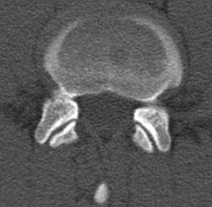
CT close-up of L5, axial slice.
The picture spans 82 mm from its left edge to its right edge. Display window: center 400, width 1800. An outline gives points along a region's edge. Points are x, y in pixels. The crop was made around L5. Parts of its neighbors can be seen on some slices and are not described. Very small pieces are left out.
- Parts of L5 on this slice: the vertebral body, both pedicles and both superior articular processes.
Position of the vertebral body of L5: outline (122, 12) (147, 14) (173, 38) (184, 67) (181, 86) (146, 103) (109, 93) (75, 98) (60, 89) (43, 66) (44, 50) (54, 36) (78, 18) (87, 20) (66, 37) (67, 47) (86, 47) (96, 34) (105, 34) (129, 39) (155, 57) (162, 56) (153, 35) (142, 26) (122, 22) (117, 15).
Position of the right pedicle of L5: outline (58, 85) (61, 89) (70, 95) (74, 96) (75, 99) (48, 98) (52, 94) (53, 90).
Left pedicle of L5: outline (160, 98) (163, 102) (164, 109) (161, 107) (145, 106) (144, 103) (154, 101).
Position of the right superior articular process of L5: outline (48, 98) (74, 99) (80, 107) (80, 116) (59, 128) (46, 145) (37, 145) (33, 130) (41, 117) (41, 103).
The left superior articular process of L5 is at outline (141, 106) (162, 107) (168, 113) (172, 146) (166, 153) (160, 152) (148, 132) (131, 119) (133, 110).